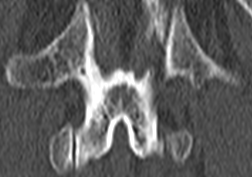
CT close-up of L1, coronal slice.
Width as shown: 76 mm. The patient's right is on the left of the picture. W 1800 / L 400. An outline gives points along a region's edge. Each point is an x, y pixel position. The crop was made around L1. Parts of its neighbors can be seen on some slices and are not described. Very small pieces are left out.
{"right transverse process of L1": "outline (37, 52) (43, 52) (41, 86) (21, 89) (10, 85) (4, 73) (9, 59) (15, 55) (35, 55)", "left transverse process of L1": "outline (211, 59) (225, 70) (234, 73) (237, 80) (229, 81) (213, 78)", "right superior articular process of L1": "outline (82, 0) (88, 3) (91, 10) (95, 31) (94, 45) (82, 52) (71, 52) (61, 34) (72, 16) (75, 5)", "left superior articular process of L1": "outline (175, 5) (185, 9) (197, 41) (186, 56) (169, 58) (165, 55) (164, 45) (171, 10)", "right lamina and pars region of L1": "outline (59, 35) (72, 52) (81, 52) (94, 45) (95, 57) (104, 73) (123, 68) (123, 124) (117, 128) (112, 148) (102, 157) (98, 158) (93, 143) (79, 128) (84, 111) (79, 85) (71, 81) (58, 87) (41, 87) (43, 51)", "left lamina and pars region of L1": "outline (123, 68) (137, 76) (152, 68) (158, 87) (159, 135) (143, 158) (131, 152) (123, 126); outline (197, 41) (211, 59) (213, 79) (201, 89) (193, 88) (182, 77) (165, 81) (162, 74) (164, 55) (170, 58) (183, 57)", "right inferior articular process of L1": "outline (78, 126) (93, 142) (98, 157) (81, 170) (75, 167) (73, 140) (73, 132)", "left inferior articular process of L1": "outline (158, 135) (164, 140) (163, 153) (147, 155)"}
Of L1, the slice shows both transverse processes, both superior articular processes, both laminae with the pars regions and both inferior articular processes.